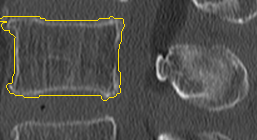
Lumbar spine CT, cropped around L4, sagittal slice, with outlines drawn in.
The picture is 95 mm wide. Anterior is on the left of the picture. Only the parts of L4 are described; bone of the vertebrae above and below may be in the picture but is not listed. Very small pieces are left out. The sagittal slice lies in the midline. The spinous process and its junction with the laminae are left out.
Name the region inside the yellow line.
The vertebral body of L4.